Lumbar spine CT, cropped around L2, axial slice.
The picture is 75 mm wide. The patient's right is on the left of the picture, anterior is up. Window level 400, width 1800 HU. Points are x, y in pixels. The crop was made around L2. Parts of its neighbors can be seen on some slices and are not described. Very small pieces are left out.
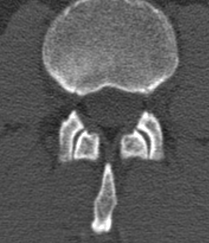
The slice cuts L2 through both laminae, both inferior articular processes and the spinous process.
{"right lamina of L2": "(91, 153)", "left lamina of L2": "(127, 149)", "right inferior articular process of L2": "(83, 138)", "left inferior articular process of L2": "(141, 145)", "spinous process of L2": "(105, 202)"}